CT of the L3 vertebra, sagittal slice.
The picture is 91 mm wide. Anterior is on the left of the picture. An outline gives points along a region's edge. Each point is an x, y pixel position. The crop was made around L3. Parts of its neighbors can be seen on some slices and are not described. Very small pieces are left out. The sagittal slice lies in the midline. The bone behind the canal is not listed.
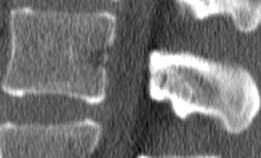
Parts of L3 on this slice: the vertebral body. Midline anteroposterior diameter of the bony canal: about 14 mm.
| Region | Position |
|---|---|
| vertebral body of L3 | outline (16, 7) (46, 12) (113, 10) (117, 14) (117, 36) (106, 64) (105, 102) (88, 105) (70, 96) (16, 99) (1, 90) (9, 59) (9, 16) |